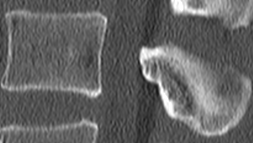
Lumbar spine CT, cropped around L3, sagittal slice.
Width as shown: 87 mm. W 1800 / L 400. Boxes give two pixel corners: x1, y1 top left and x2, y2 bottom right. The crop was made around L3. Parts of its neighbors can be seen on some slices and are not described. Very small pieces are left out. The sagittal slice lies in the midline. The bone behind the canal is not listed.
Findings: The slice cuts L3 through the vertebral body. Body height: about 28 mm anterior, 26 mm central, 30 mm posterior. The bony canal measures about 12 mm from front to back in the midline.
Position of the vertebral body of L3: box x1=0 y1=11 x2=110 y2=100.